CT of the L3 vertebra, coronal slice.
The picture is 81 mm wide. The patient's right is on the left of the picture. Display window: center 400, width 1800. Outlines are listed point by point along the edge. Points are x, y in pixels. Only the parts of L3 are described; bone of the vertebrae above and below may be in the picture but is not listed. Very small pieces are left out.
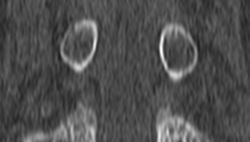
Findings: Parts of L3 on this slice: the vertebral body and both pedicles.
Vertebral body of L3: outline 84,16 94,17 98,21 98,29 98,27 94,23 79,24 76,25 74,28 73,27 71,29 68,29 75,20.
The right pedicle of L3 is at outline 83,23 98,26 98,48 90,67 74,74 62,63 59,44 66,30.
Position of the left pedicle of L3: outline 166,22 182,22 200,50 196,69 180,83 169,79 158,59 157,38.